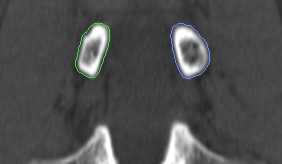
Lumbar spine CT, cropped around L3, coronal slice, with regions outlined in color.
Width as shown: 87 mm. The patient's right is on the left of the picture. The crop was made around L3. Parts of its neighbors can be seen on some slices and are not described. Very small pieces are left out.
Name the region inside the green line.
The right pedicle of L3.
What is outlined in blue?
The left pedicle of L3.